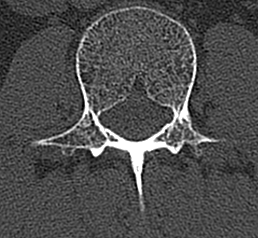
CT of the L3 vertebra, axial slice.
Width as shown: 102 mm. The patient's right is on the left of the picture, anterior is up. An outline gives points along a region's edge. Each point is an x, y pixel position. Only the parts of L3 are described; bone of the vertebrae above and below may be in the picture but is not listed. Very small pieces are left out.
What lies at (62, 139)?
The right transverse process of L3.
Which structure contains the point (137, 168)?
The spinous process of L3.
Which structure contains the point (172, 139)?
The left lamina and pars region of L3.
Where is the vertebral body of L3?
Outline (136, 4) (159, 9) (189, 29) (199, 56) (193, 95) (171, 109) (134, 101) (102, 113) (84, 104) (73, 53) (98, 16).
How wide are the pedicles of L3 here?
On this slice the right pedicle is about 8 mm wide and the left pedicle about 8 mm.